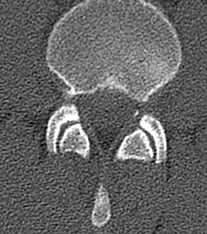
Lumbar spine CT, cropped around L3, transverse slice.
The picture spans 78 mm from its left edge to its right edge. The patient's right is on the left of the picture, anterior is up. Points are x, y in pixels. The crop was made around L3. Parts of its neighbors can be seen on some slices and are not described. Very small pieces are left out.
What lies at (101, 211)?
The spinous process of L3.
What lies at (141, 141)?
The left inferior articular process of L3.
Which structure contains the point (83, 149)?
The right lamina of L3.
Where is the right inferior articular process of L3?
(68, 143).